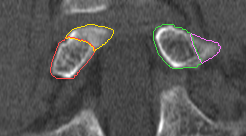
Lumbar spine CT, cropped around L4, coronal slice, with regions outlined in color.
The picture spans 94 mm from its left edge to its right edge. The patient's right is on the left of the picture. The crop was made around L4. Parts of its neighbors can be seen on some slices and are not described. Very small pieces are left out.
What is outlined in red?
The right pedicle of L4.
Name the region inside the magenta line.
The left transverse process of L4.
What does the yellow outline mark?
The vertebral body of L4.
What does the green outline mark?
The left pedicle of L4.